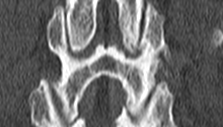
Lumbar spine CT, cropped around L4, coronal slice.
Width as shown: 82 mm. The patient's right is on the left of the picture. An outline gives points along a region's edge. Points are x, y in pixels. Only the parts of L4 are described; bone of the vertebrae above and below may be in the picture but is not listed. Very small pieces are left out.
The slice cuts L4 through the left transverse process, both superior articular processes, both laminae with the pars regions and both inferior articular processes.
Position of the left transverse process of L4: outline 215,29 222,33 222,42 218,46 212,43 212,34.
Position of the right superior articular process of L4: outline 55,4 63,6 65,10 68,44 66,49 50,47 46,40 46,23.
The left superior articular process of L4 is at outline 148,0 164,17 165,40 160,47 140,45.
Right lamina and pars region of L4: outline 98,43 105,45 105,76 96,80 80,100 74,88 60,77 59,59 48,45 59,49 68,47 74,55 86,57.
The left lamina and pars region of L4 is at outline 165,40 171,61 162,55 161,66 155,76 146,78 126,95 118,81 105,76 105,45 117,45 127,55 130,52 125,46 130,47 132,55 135,57 140,51 140,45 159,47.
Right inferior articular process of L4: outline 61,77 74,87 80,97 78,115 72,123 63,117 60,102 52,87 52,83.
Left inferior articular process of L4: outline 151,76 155,76 155,84 146,102 144,112 140,117 133,117 125,111 126,95 137,84.